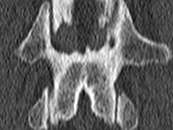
CT close-up of L1, coronal slice.
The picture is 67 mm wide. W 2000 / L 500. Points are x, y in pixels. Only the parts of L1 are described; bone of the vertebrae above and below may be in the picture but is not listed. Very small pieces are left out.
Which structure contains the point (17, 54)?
The right transverse process of L1.
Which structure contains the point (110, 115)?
The left inferior articular process of L1.
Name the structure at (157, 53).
The left transverse process of L1.
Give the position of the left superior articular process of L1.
(122, 29).